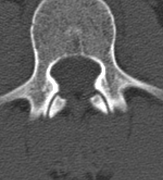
Lumbar spine CT, cropped around L1, 6 axial slices.
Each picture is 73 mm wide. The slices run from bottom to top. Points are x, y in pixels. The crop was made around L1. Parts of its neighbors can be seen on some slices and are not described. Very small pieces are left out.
Image 1, axial, parts of L1: left inferior articular process of L1 at (103, 109).
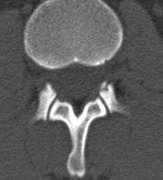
Image 2, axial, parts of L1: right lamina of L1 at (66, 113); left lamina of L1 at (89, 113); right inferior articular process of L1 at (54, 109); left inferior articular process of L1 at (100, 105); spinous process of L1 at (76, 164).
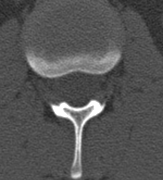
Image 3, axial, parts of L1: vertebral body of L1 at (48, 66); right lamina of L1 at (63, 110); left lamina of L1 at (93, 108); spinous process of L1 at (76, 170).
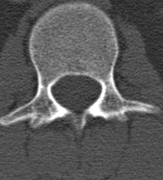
Image 4, axial, parts of L1: vertebral body of L1 at (74, 39); right pedicle of L1 at (44, 89); left pedicle of L1 at (108, 87); right transverse process of L1 at (20, 114); left transverse process of L1 at (136, 106); right lamina and pars region of L1 at (41, 111); left lamina and pars region of L1 at (107, 108).
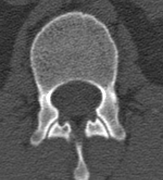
Image 5, axial, parts of L1: vertebral body of L1 at (72, 47); right pedicle of L1 at (45, 94); left pedicle of L1 at (106, 92); right superior articular process of L1 at (47, 116); left superior articular process of L1 at (115, 129); right lamina and pars region of L1 at (42, 104); left lamina and pars region of L1 at (112, 103).
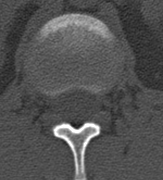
Image 6, axial, parts of L1: vertebral body of L1 at (78, 31).
Summary: Widths on image 4: right pedicle about 7 mm, left pedicle about 7 mm. The interpedicular distance on image 4 is about 21 mm. Midline anteroposterior diameter of the bony canal: about 16 mm.